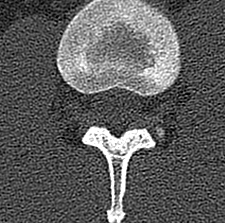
Lumbar spine CT, cropped around L2, transverse slice.
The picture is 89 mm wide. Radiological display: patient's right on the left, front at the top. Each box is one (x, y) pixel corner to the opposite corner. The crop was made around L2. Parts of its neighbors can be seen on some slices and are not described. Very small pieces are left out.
Of L2, the slice shows the vertebral body, both laminae and the spinous process.
The vertebral body of L2 is at box (55, 0) to (182, 98).
Right lamina of L2: box (81, 125) to (117, 156).
Position of the left lamina of L2: box (117, 128) to (157, 156).
The spinous process of L2 is at box (105, 155) to (131, 222).